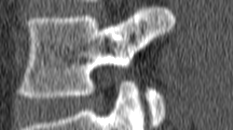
Lumbar spine CT, cropped around L4, sagittal slice.
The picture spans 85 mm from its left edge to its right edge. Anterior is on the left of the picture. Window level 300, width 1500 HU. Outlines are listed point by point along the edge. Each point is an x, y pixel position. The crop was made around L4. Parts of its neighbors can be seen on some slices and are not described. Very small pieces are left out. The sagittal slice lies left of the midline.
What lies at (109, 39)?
The left pedicle of L4.
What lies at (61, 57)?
The vertebral body of L4.
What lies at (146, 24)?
The left superior articular process of L4.
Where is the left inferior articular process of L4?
Outline 149,87 159,90 166,101 165,120 158,128 151,128 149,124 149,111 144,97 144,91.